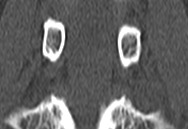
Lumbar spine CT, cropped around L2, coronal slice.
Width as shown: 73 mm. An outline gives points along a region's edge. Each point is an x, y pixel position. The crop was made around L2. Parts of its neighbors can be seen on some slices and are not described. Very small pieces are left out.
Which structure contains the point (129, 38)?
The left pedicle of L2.
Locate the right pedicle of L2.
Outline 50,16 67,27 64,50 56,63 41,55 44,22.
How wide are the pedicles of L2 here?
Widths on this slice: right pedicle about 9 mm, left pedicle about 10 mm.